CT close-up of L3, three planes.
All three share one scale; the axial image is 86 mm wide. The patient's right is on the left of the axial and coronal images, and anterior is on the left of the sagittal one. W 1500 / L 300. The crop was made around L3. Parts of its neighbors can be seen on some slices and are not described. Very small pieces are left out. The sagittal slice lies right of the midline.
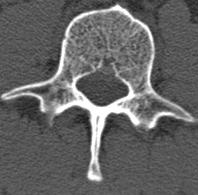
Image 1, axial, parts of L3: the vertebral body, both pedicles, both transverse processes, both laminae with the pars regions and the spinous process.
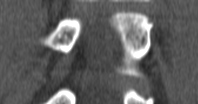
Image 2, coronal, parts of L3: the vertebral body and both pedicles.
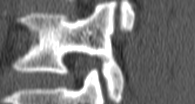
Image 3, sagittal, parts of L3: the vertebral body, the right pedicle, the right superior articular process, the right lamina and pars region and the right inferior articular process.
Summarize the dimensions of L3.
- On image 1 the right pedicle is about 11 mm wide and the left pedicle about 11 mm.
- On image 1 the pedicles lie about 21 mm apart.
- Midline anteroposterior diameter of the bony canal: about 14 mm.